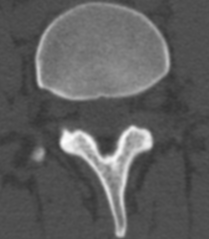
CT of the L4 vertebra, transverse slice.
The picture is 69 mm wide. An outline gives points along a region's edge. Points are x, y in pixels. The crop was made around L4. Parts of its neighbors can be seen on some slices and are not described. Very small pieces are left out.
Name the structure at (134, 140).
The left lamina of L4.
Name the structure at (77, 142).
The right lamina of L4.
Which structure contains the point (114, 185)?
The spinous process of L4.
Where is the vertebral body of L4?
Outline (87, 0) (130, 5) (157, 23) (173, 57) (161, 85) (135, 98) (87, 103) (37, 89) (34, 51) (41, 31).
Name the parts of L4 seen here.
The vertebral body, both laminae and the spinous process.